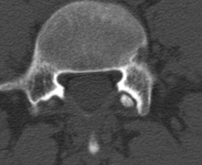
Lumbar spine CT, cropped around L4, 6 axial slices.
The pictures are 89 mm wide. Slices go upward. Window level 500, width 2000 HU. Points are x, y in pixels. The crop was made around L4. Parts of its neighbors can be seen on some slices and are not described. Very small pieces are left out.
Image 1, axial, parts of L4: left inferior articular process of L4 at (127, 101); spinous process of L4 at (93, 147).
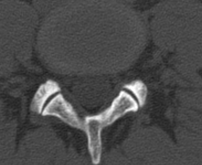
Image 2, axial, parts of L4: right lamina of L4 at (68, 115); left lamina of L4 at (109, 116); right inferior articular process of L4 at (55, 105); left inferior articular process of L4 at (130, 104); spinous process of L4 at (93, 133).
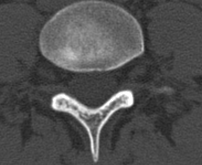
Image 3, axial, parts of L4: vertebral body of L4 at (87, 36); right lamina of L4 at (62, 102); left lamina of L4 at (123, 99); spinous process of L4 at (93, 129).
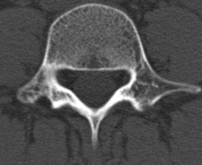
Image 4, axial, parts of L4: vertebral body of L4 at (92, 36); right pedicle of L4 at (47, 74); left pedicle of L4 at (142, 74); right transverse process of L4 at (23, 93); left transverse process of L4 at (165, 87); right lamina and pars region of L4 at (59, 97); left lamina and pars region of L4 at (140, 97); spinous process of L4 at (94, 124).
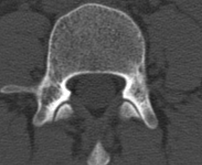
Image 5, axial, parts of L4: vertebral body of L4 at (94, 38); right pedicle of L4 at (54, 75); left pedicle of L4 at (137, 77); right transverse process of L4 at (9, 89); right superior articular process of L4 at (45, 112); left superior articular process of L4 at (147, 114); right lamina and pars region of L4 at (42, 92); left lamina and pars region of L4 at (145, 90).
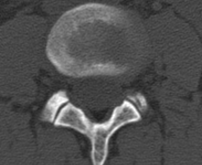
Image 6, axial, parts of L4: vertebral body of L4 at (60, 48); right superior articular process of L4 at (57, 99); left superior articular process of L4 at (138, 98).
- On image 5 the right pedicle is about 11 mm wide and the left pedicle about 10 mm.
- On image 5 the pedicles lie about 24 mm apart.
- Midline anteroposterior diameter of the bony canal: about 16 mm.
- The body is about 45 mm wide and 30 mm deep at mid-height.